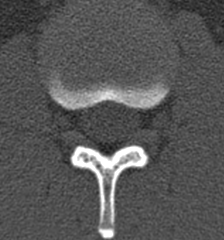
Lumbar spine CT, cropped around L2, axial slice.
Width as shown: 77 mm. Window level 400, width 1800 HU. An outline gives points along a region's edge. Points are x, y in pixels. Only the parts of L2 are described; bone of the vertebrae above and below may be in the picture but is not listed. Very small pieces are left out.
The slice cuts L2 through the vertebral body, both laminae and the spinous process.
Vertebral body of L2: outline 53,66 61,68 64,81 75,88 107,83 129,87 146,83 155,75 163,74 169,85 169,94 161,105 151,110 129,109 106,102 87,110 70,111 63,109 51,98 46,86.
Right lamina of L2: outline 77,145 92,147 109,156 109,175 95,175 88,170 74,168 70,163 70,155.
Left lamina of L2: outline 128,144 142,146 149,155 149,164 145,168 129,168 119,177 109,175 109,156.
Spinous process of L2: outline 95,175 118,177 115,195 115,236 113,239 103,239 97,232 99,200.